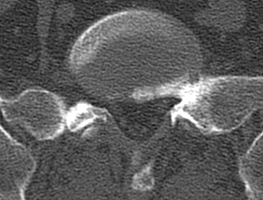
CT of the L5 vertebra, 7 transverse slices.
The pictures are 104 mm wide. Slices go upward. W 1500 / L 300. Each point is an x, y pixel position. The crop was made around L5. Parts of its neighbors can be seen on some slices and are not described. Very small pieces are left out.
Image 1, axial, parts of L5: vertebral body of L5 at (124, 25); right inferior articular process of L5 at (90, 132); spinous process of L5 at (134, 153).
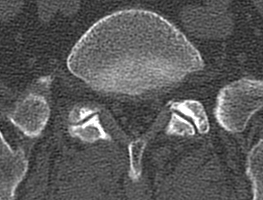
Image 2, axial, parts of L5: vertebral body of L5 at (131, 52); right lamina of L5 at (98, 132); left lamina of L5 at (138, 143); right inferior articular process of L5 at (75, 130); left inferior articular process of L5 at (177, 123); spinous process of L5 at (135, 154).
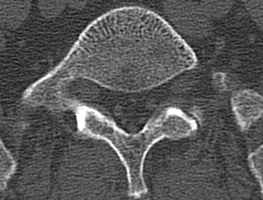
Image 3, axial, parts of L5: vertebral body of L5 at (131, 49); right pedicle of L5 at (58, 80); right transverse process of L5 at (36, 94); right lamina and pars region of L5 at (92, 123); left lamina of L5 at (169, 123); left inferior articular process of L5 at (192, 128); spinous process of L5 at (132, 158).
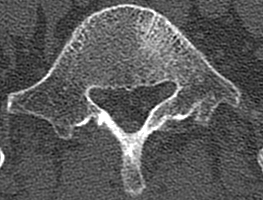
Image 4, axial, parts of L5: vertebral body of L5 at (125, 46); right pedicle of L5 at (64, 86); left pedicle of L5 at (194, 83); right transverse process of L5 at (37, 99); left transverse process of L5 at (223, 89); right lamina and pars region of L5 at (68, 113); left lamina and pars region of L5 at (177, 107); spinous process of L5 at (133, 180).
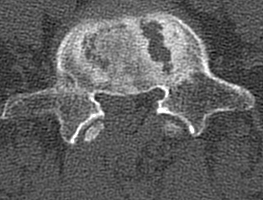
Image 5, axial, parts of L5: vertebral body of L5 at (110, 55); right pedicle of L5 at (68, 88); left pedicle of L5 at (194, 85); right transverse process of L5 at (45, 99); left transverse process of L5 at (226, 96); right superior articular process of L5 at (91, 110); left superior articular process of L5 at (197, 123); right lamina and pars region of L5 at (66, 105); left lamina and pars region of L5 at (196, 101).
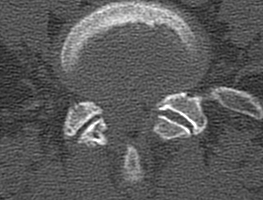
Image 6, axial, parts of L5: left transverse process of L5 at (241, 101); right superior articular process of L5 at (80, 113); left superior articular process of L5 at (190, 108).
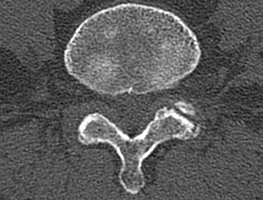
Image 7, axial, parts of L5: left superior articular process of L5 at (187, 108).
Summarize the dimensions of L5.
The bony canal measures about 16 mm from front to back in the midline. The body is about 59 mm wide and 34 mm deep at mid-height.